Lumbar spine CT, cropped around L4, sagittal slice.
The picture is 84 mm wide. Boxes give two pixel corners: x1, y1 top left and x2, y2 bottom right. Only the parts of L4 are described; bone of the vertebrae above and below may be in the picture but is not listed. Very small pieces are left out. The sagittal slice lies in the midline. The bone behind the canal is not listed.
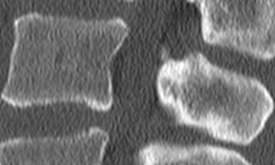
- Of L4, the slice shows the vertebral body.
- Body height: about 29 mm anterior, 26 mm central, 29 mm posterior.
- Midline anteroposterior diameter of the bony canal: about 12 mm.
Vertebral body of L4: box x1=0 y1=12 x2=130 y2=111.